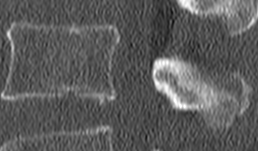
CT of the L4 vertebra, sagittal slice.
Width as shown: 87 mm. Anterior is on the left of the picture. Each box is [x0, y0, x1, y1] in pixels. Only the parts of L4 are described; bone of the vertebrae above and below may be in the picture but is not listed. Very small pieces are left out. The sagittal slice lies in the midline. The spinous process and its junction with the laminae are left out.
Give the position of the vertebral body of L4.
Box [0, 20, 122, 105].
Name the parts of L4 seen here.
The vertebral body.
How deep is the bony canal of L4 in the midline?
The bony canal measures about 12 mm from front to back in the midline.